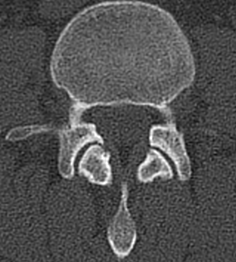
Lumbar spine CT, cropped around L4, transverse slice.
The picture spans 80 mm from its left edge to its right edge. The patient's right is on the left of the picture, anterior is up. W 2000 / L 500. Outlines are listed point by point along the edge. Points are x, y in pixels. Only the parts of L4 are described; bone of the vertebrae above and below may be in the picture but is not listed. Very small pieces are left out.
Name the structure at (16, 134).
The right transverse process of L4.
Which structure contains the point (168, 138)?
The left superior articular process of L4.
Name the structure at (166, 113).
The left pedicle of L4.
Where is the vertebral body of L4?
Outline 110,0 165,8 193,48 193,85 169,106 80,106 52,85 52,48 62,28 79,9.